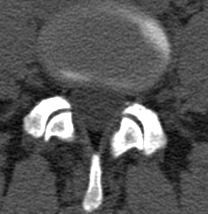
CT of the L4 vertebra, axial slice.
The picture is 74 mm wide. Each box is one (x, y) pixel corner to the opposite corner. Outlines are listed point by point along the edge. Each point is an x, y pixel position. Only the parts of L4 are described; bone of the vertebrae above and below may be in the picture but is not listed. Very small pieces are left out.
Parts of L4 on this slice: the vertebral body, both laminae, both inferior articular processes and the spinous process.
The vertebral body of L4 is at outline 133,16 149,17 157,22 168,40 169,54 167,56 144,35.
Position of the right lamina of L4: box (61, 125) to (75, 142).
Position of the left lamina of L4: box (110, 127) to (129, 158).
Position of the right inferior articular process of L4: box (44, 111) to (73, 141).
The left inferior articular process of L4 is at box (120, 117) to (152, 155).
The spinous process of L4 is at box (82, 161) to (103, 212).